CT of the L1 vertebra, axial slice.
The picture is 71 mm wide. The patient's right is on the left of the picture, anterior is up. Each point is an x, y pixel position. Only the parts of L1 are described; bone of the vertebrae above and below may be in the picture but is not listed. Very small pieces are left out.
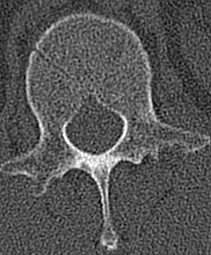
The vertebral body of L1 is at (82, 62).
Right pedicle of L1: (58, 131).
Left pedicle of L1: (144, 118).
Right transverse process of L1: (20, 165).
The left transverse process of L1 is at (187, 140).
Position of the right superior articular process of L1: (43, 185).
Right lamina and pars region of L1: (53, 159).
Left lamina and pars region of L1: (132, 147).
The spinous process of L1 is at (109, 239).
Of L1, the slice shows the vertebral body, both pedicles, both transverse processes, the right superior articular process, both laminae with the pars regions and the spinous process. On this slice the right pedicle is about 9 mm wide and the left pedicle about 12 mm. On this slice the pedicles lie about 18 mm apart.